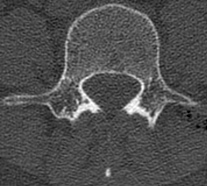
CT of the L4 vertebra, three planes.
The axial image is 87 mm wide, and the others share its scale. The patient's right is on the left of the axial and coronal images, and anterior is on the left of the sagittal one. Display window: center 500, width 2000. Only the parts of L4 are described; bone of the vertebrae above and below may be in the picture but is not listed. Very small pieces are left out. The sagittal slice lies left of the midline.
Image 1, axial, parts of L4: the vertebral body, both pedicles, both transverse processes, both superior articular processes and both laminae with the pars regions.
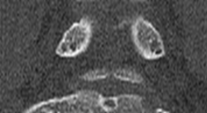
Image 2, coronal, parts of L4: the vertebral body and both pedicles.
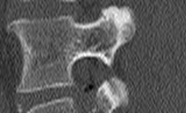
Image 3, sagittal, parts of L4: the vertebral body, the left pedicle, the left superior articular process and the left lamina and pars region.
- On image 1 the right pedicle is about 10 mm wide and the left pedicle about 9 mm.
- The interpedicular distance on image 1 is about 23 mm.